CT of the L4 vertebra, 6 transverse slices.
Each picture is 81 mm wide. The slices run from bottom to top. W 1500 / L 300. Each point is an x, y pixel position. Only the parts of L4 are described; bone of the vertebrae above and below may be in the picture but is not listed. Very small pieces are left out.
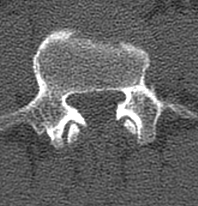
Image 1, axial, parts of L4: right inferior articular process of L4 at (73, 131); left inferior articular process of L4 at (127, 123).
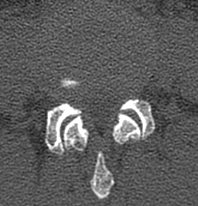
Image 2, axial, parts of L4: right lamina of L4 at (82, 143); left lamina of L4 at (120, 136); right inferior articular process of L4 at (70, 134); left inferior articular process of L4 at (130, 125); spinous process of L4 at (102, 181).
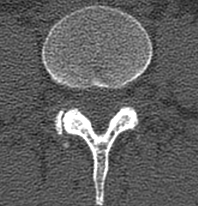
Image 3, axial, parts of L4: vertebral body of L4 at (97, 47); right lamina of L4 at (80, 125); left lamina of L4 at (126, 119); right inferior articular process of L4 at (65, 129); spinous process of L4 at (100, 153).
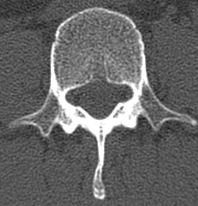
Image 4, axial, parts of L4: vertebral body of L4 at (95, 45); right pedicle of L4 at (56, 99); left pedicle of L4 at (142, 98); right transverse process of L4 at (31, 119); left transverse process of L4 at (169, 115); right lamina and pars region of L4 at (68, 121); left lamina and pars region of L4 at (129, 119); spinous process of L4 at (98, 187).
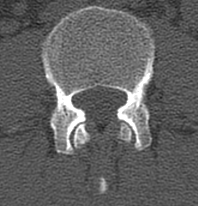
Image 5, axial, parts of L4: vertebral body of L4 at (94, 46); right pedicle of L4 at (62, 101); left pedicle of L4 at (139, 99); right superior articular process of L4 at (72, 116); left superior articular process of L4 at (133, 116); right lamina and pars region of L4 at (54, 115).
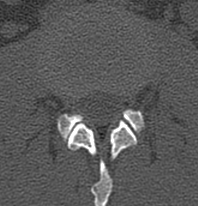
Image 6, axial, parts of L4: right superior articular process of L4 at (65, 122); left superior articular process of L4 at (134, 117).
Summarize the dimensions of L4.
Widths on image 5: right pedicle about 7 mm, left pedicle about 8 mm. The interpedicular distance on image 5 is about 21 mm. Midline anteroposterior diameter of the bony canal: about 12 mm. The body is about 42 mm wide and 32 mm deep at mid-height.